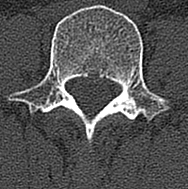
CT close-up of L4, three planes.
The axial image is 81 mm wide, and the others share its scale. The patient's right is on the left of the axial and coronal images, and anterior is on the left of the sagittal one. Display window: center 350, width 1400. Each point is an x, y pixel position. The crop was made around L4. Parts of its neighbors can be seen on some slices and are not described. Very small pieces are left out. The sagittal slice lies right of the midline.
Image 1, axial, parts of L4: vertebral body of L4 at (97, 40); right pedicle of L4 at (54, 81); left pedicle of L4 at (134, 87); right transverse process of L4 at (26, 96); left transverse process of L4 at (159, 105); right lamina and pars region of L4 at (45, 102); left lamina and pars region of L4 at (131, 108).
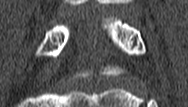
Image 2, coronal, parts of L4: vertebral body of L4 at (107, 70); right pedicle of L4 at (54, 41); left pedicle of L4 at (129, 39).
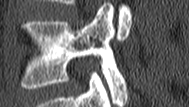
Image 3, sagittal, parts of L4: vertebral body of L4 at (48, 66); right pedicle of L4 at (79, 42); right superior articular process of L4 at (103, 25); right lamina and pars region of L4 at (101, 48); right inferior articular process of L4 at (117, 86).
- On image 1 the right pedicle is about 10 mm wide and the left pedicle about 11 mm.
- On image 1 the pedicles lie about 24 mm apart.
- The bony canal measures about 16 mm from front to back in the midline.